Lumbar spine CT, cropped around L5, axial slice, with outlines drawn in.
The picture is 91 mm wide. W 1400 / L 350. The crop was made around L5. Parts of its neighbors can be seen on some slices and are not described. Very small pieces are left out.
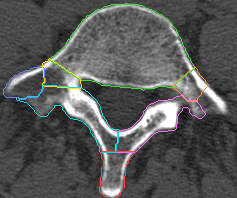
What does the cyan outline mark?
The right lamina and pars region of L5.
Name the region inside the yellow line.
The right pedicle of L5.
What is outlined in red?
The spinous process of L5.
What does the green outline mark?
The vertebral body of L5.
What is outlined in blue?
The right transverse process of L5.
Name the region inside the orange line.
The left pedicle of L5.
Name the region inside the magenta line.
The left lamina and pars region of L5.